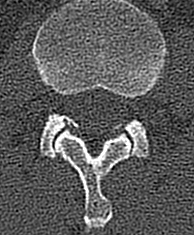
CT of the L1 vertebra, axial slice.
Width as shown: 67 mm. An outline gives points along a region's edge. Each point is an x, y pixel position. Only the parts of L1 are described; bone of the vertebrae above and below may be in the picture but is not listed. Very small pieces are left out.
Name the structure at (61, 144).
The right inferior articular process of L1.
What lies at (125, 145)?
The left inferior articular process of L1.
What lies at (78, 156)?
The right lamina of L1.
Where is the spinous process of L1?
Outline 79,171 108,172 103,181 103,191 112,204 113,215 103,228 86,230.
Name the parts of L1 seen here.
Both laminae, both inferior articular processes and the spinous process.